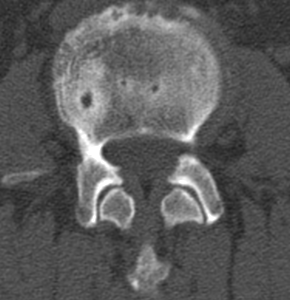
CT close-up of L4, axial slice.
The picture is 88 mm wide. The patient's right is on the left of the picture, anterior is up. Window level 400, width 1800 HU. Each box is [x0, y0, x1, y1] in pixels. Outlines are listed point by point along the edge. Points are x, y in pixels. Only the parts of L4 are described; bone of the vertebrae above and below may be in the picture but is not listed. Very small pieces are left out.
- Parts of L4 on this slice: the vertebral body, both pedicles, the right transverse process and both superior articular processes.
Position of the vertebral body of L4: box [52, 2, 223, 143].
The right pedicle of L4 is at box [76, 132, 109, 159].
Position of the left pedicle of L4: outline 194,136 196,136 195,138 195,139 197,141 197,144 194,148 194,154 198,158 195,157 186,156 186,154 189,152 189,149 183,143 179,142 182,140 184,138 188,138 189,137 193,137.
Right transverse process of L4: box [1, 168, 59, 186].
Right superior articular process of L4: box [74, 159, 123, 229].
Position of the left superior articular process of L4: box [167, 155, 226, 226].